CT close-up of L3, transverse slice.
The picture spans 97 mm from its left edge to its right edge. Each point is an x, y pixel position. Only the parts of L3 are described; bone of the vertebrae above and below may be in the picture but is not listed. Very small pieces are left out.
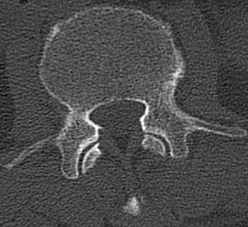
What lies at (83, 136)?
The right superior articular process of L3.
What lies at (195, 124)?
The left transverse process of L3.
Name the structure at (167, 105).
The left pedicle of L3.
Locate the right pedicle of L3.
(69, 119).
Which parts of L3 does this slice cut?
The vertebral body, both pedicles, both transverse processes, both superior articular processes and both laminae with the pars regions.
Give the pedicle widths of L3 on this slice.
Widths on this slice: right pedicle about 12 mm, left pedicle about 13 mm.